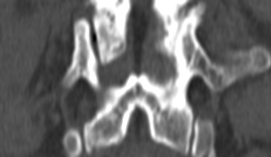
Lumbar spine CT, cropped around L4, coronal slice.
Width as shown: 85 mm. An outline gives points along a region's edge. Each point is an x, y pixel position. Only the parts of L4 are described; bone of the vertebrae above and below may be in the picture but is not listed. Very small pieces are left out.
{"left transverse process of L4": "outline 252,43 264,43 270,51 270,69 244,77 225,88 217,62 229,51 247,48", "right superior articular process of L4": "outline 83,15 90,20 93,45 98,59 98,63 93,66 77,66 71,60 73,24 76,18 81,18", "left superior articular process of L4": "outline 200,2 206,4 206,11 197,30 201,53 195,62 181,63 175,59 175,54 185,31 186,16 191,6", "right lamina and pars region of L4": "outline 71,60 78,66 98,63 103,87 121,85 130,72 137,73 137,110 129,132 119,146 109,146 102,127 92,119 97,108 97,98 84,79 80,79 69,90 60,90 55,86", "left lamina and pars region of L4": "outline 201,47 217,62 225,88 210,91 196,76 188,91 194,117 178,123 163,146 150,139 145,117 137,109 137,74 147,72 160,80 174,59 192,63", "right inferior articular process of L4": "outline 92,119 102,126 110,146 88,155 84,149 82,129 84,123", "left inferior articular process of L4": "outline 188,117 194,117 193,138 188,154 182,155 166,143 176,124"}
Parts of L4 on this slice: the left transverse process, both superior articular processes, both laminae with the pars regions and both inferior articular processes.